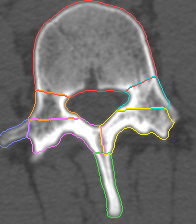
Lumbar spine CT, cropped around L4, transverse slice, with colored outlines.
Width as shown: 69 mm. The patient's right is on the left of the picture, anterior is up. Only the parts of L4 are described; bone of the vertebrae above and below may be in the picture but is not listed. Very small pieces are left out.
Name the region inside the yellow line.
The left lamina and pars region of L4.
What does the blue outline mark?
The right transverse process of L4.
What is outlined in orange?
The right pedicle of L4.
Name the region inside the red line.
The vertebral body of L4.
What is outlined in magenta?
The right lamina and pars region of L4.
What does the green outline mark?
The spinous process of L4.
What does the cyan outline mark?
The left pedicle of L4.